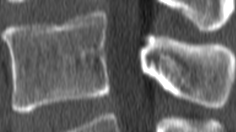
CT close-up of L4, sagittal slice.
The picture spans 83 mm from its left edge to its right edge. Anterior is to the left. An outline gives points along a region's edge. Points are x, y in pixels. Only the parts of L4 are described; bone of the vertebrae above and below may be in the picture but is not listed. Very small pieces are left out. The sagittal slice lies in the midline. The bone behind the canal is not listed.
Position of the vertebral body of L4: outline 92,10 107,14 104,54 113,103 61,99 32,114 13,113 6,25 50,27.
Of L4, the slice shows the vertebral body. Body height: about 32 mm anterior, 27 mm central, 33 mm posterior. Midline anteroposterior diameter of the bony canal: about 12 mm.